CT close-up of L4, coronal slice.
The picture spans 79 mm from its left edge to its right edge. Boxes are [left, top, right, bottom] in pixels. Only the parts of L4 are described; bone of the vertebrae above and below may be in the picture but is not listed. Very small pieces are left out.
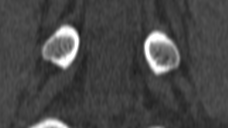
The slice cuts L4 through both pedicles. On this slice the right pedicle is about 12 mm wide and the left pedicle about 12 mm.
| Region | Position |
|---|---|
| right pedicle of L4 | box [41, 25, 81, 69] |
| left pedicle of L4 | box [144, 31, 181, 75] |